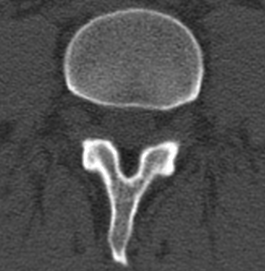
CT close-up of L4, axial slice.
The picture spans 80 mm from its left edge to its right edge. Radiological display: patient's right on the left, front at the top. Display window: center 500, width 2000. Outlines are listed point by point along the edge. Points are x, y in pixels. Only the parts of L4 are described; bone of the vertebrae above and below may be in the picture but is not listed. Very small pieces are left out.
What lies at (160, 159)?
The left lamina of L4.
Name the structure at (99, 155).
The right lamina of L4.
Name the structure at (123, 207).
The spinous process of L4.
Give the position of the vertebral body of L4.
Outline 131,5 169,12 198,37 206,76 195,102 169,113 104,109 65,89 61,61 73,33 97,13.